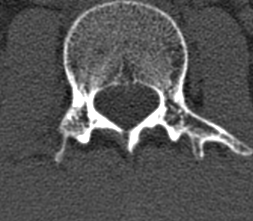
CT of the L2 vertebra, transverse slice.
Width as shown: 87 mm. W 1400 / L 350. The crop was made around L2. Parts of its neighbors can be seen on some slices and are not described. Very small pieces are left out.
The slice cuts L2 through the vertebral body, both pedicles, the left transverse process, the right superior articular process and both laminae with the pars regions. Widths on this slice: right pedicle about 8 mm, left pedicle about 9 mm.